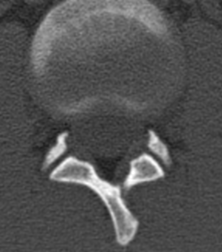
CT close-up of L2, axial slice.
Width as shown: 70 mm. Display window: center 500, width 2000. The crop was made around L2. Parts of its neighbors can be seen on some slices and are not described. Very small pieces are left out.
The slice cuts L2 through both laminae, both inferior articular processes and the spinous process.